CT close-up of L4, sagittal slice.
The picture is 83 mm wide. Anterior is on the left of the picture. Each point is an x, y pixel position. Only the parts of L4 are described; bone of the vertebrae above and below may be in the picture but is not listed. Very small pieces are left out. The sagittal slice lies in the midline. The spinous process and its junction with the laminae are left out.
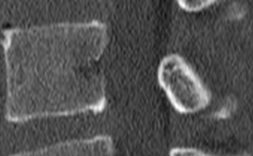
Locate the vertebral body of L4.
(51, 71).
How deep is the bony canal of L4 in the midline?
Midline anteroposterior diameter of the bony canal: about 17 mm.